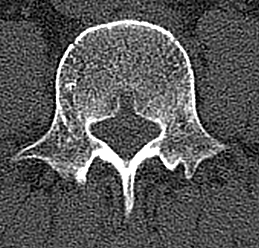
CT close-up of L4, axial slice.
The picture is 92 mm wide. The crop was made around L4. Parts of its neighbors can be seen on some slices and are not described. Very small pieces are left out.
Parts of L4 on this slice: the vertebral body, both pedicles, both transverse processes, the right superior articular process, both laminae with the pars regions and the spinous process. On this slice the right pedicle is about 14 mm wide and the left pedicle about 14 mm. The interpedicular distance on this slice is about 24 mm.